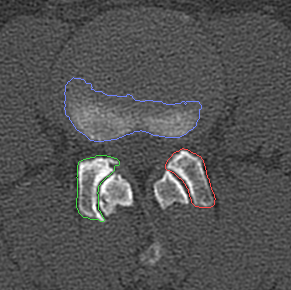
CT close-up of L3, transverse slice, with regions outlined in color.
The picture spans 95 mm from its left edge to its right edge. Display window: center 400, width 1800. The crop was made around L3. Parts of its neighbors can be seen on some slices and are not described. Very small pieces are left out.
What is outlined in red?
The left superior articular process of L3.
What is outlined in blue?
The vertebral body of L3.
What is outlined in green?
The right superior articular process of L3.